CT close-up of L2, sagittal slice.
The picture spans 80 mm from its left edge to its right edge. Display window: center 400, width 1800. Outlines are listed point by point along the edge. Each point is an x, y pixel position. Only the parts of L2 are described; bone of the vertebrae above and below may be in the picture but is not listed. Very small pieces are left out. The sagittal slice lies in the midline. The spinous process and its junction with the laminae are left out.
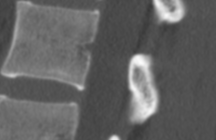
Parts of L2 on this slice: the vertebral body. The body is about 30 mm high at the front, 27 mm centrally and 30 mm at the back. The bony canal measures about 14 mm from front to back in the midline.
Position of the vertebral body of L2: outline (17, 0) (101, 12) (99, 31) (90, 47) (92, 61) (85, 89) (58, 81) (1, 76) (11, 44).